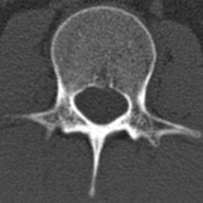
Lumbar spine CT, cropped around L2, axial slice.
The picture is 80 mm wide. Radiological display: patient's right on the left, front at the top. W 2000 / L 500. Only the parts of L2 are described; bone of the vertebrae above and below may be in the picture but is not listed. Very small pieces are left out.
Parts of L2 on this slice: the vertebral body, both pedicles, both transverse processes, both laminae with the pars regions and the spinous process. On this slice the right pedicle is about 8 mm wide and the left pedicle about 8 mm.